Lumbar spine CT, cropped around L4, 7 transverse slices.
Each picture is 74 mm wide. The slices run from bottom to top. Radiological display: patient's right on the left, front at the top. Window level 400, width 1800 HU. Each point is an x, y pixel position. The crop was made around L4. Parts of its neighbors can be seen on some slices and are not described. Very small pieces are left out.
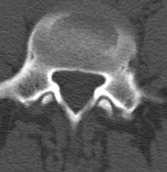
Image 1, axial, parts of L4: right inferior articular process of L4 at (47, 98); left inferior articular process of L4 at (104, 103).
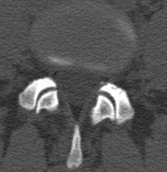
Image 2, axial, parts of L4: left lamina of L4 at (96, 117); right inferior articular process of L4 at (47, 101); left inferior articular process of L4 at (106, 108); spinous process of L4 at (74, 159).
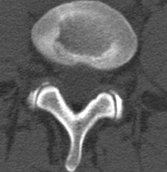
Image 3, axial, parts of L4: vertebral body of L4 at (104, 39); right lamina of L4 at (55, 104); left lamina of L4 at (96, 109); right inferior articular process of L4 at (43, 94); left inferior articular process of L4 at (113, 107); spinous process of L4 at (77, 136).
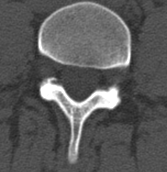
Image 4, axial, parts of L4: vertebral body of L4 at (85, 34); right lamina of L4 at (49, 91); left lamina of L4 at (108, 98); spinous process of L4 at (76, 129).
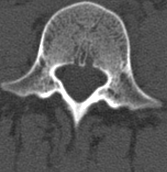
Image 5, axial, parts of L4: vertebral body of L4 at (84, 33); right pedicle of L4 at (42, 69); left pedicle of L4 at (117, 78); right transverse process of L4 at (16, 86); left transverse process of L4 at (144, 100); right lamina and pars region of L4 at (43, 89); left lamina and pars region of L4 at (115, 99).
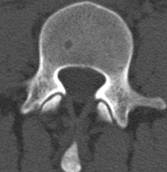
Image 6, axial, parts of L4: vertebral body of L4 at (84, 34); right pedicle of L4 at (45, 71); left pedicle of L4 at (119, 78); right transverse process of L4 at (25, 85); left transverse process of L4 at (140, 100); right superior articular process of L4 at (34, 100); left superior articular process of L4 at (117, 107); right lamina and pars region of L4 at (35, 85); left lamina and pars region of L4 at (126, 96).
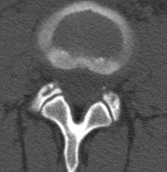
Image 7, axial, parts of L4: vertebral body of L4 at (59, 57); right superior articular process of L4 at (50, 90); left superior articular process of L4 at (113, 101).
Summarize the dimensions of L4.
Widths on image 5: right pedicle about 11 mm, left pedicle about 12 mm. The interpedicular distance on image 5 is about 22 mm. The bony canal measures about 14 mm from front to back in the midline. The vertebral body measures about 42 mm across at its waist and 30 mm from front to back.